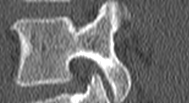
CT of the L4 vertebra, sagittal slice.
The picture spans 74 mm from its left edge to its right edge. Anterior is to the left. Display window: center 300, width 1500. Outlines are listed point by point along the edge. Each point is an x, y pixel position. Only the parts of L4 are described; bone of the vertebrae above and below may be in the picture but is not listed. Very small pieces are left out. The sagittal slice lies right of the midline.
Findings: The slice cuts L4 through the vertebral body, the right pedicle, the right superior articular process, the right lamina and pars region and the right inferior articular process.
Position of the vertebral body of L4: outline 23,17 72,19 74,26 67,38 71,81 42,86 15,84 19,41 9,25.
Position of the right pedicle of L4: outline 94,21 94,60 89,58 71,58 67,50 67,37 70,30 74,25 79,27.
The right superior articular process of L4 is at outline 107,0 117,1 121,7 121,25 114,38 102,33 94,24 97,11.
The right lamina and pars region of L4 is at outline 94,24 103,33 114,38 115,51 131,77 125,73 104,73 95,63.
The right inferior articular process of L4 is at outline 108,72 126,73 131,77 131,91 125,102 114,102 112,92 104,77 104,73.